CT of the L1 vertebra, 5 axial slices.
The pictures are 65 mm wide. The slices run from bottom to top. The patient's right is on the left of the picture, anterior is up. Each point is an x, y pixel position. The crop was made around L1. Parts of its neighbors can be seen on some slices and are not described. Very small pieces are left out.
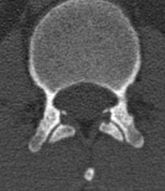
Image 1, axial, parts of L1: right inferior articular process of L1 at (57, 135); left inferior articular process of L1 at (116, 134); spinous process of L1 at (89, 173).
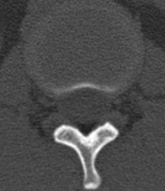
Image 2, axial, parts of L1: vertebral body of L1 at (79, 84); right lamina of L1 at (68, 135); left lamina of L1 at (102, 135); spinous process of L1 at (91, 180).
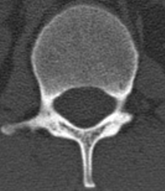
Image 3, axial, parts of L1: vertebral body of L1 at (83, 46); right pedicle of L1 at (46, 101); left pedicle of L1 at (120, 100); right transverse process of L1 at (8, 128); right lamina and pars region of L1 at (58, 126); left lamina and pars region of L1 at (109, 126); spinous process of L1 at (86, 150).
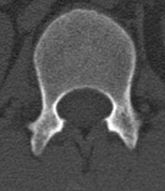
Image 4, axial, parts of L1: vertebral body of L1 at (83, 48); right pedicle of L1 at (48, 102); left pedicle of L1 at (122, 102); right superior articular process of L1 at (38, 144); left superior articular process of L1 at (130, 140); right lamina and pars region of L1 at (48, 121); left lamina and pars region of L1 at (128, 121).
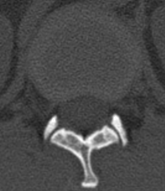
Image 5, axial, parts of L1: right superior articular process of L1 at (52, 124); left superior articular process of L1 at (116, 122).
Summary: On image 4 the right pedicle is about 7 mm wide and the left pedicle about 9 mm. On image 4 the pedicles lie about 20 mm apart. The body is about 40 mm wide and 30 mm deep at mid-height.